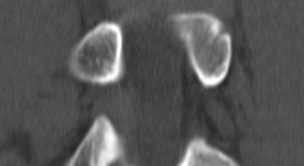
CT close-up of L3, coronal slice.
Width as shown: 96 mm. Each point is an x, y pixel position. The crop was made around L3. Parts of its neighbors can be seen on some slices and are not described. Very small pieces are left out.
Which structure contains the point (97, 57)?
The right pedicle of L3.
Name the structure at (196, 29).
The vertebral body of L3.
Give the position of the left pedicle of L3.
(211, 66).
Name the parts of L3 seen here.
The vertebral body and both pedicles.
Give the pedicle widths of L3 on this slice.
Widths on this slice: right pedicle about 16 mm, left pedicle about 14 mm.